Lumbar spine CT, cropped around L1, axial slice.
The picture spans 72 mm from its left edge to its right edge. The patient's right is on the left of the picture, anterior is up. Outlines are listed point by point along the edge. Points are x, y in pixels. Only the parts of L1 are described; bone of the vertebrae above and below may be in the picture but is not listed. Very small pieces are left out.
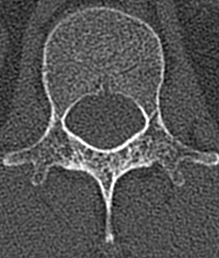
Of L1, the slice shows the vertebral body, both pedicles, both transverse processes, both laminae with the pars regions and the spinous process. Widths on this slice: right pedicle about 5 mm, left pedicle about 6 mm.
Vertebral body of L1: outline 91,5 127,9 162,35 161,106 138,109 106,94 83,101 67,117 50,116 40,81 44,37 60,17.
The right pedicle of L1 is at outline 50,115 66,116 65,122 70,131 63,134 43,135.
Left pedicle of L1: outline 157,105 161,107 167,132 143,130 144,120 139,108 144,107 148,110 148,107.
Right transverse process of L1: outline 28,147 31,147 30,163 20,167 4,167 1,164 2,156 7,152.
Position of the left transverse process of L1: outline 182,143 204,152 217,152 218,165 205,167 182,161.
Position of the right lamina and pars region of L1: outline 70,131 96,147 107,149 108,177 92,178 84,172 55,167 44,182 34,182 41,178 34,175 31,146 43,135.
The left lamina and pars region of L1 is at outline 141,129 168,131 182,142 178,176 170,177 155,163 121,177 108,177 107,149 116,147.
The spinous process of L1 is at outline 102,177 120,177 114,191 112,207 114,243 105,242 107,220 105,205 94,178.